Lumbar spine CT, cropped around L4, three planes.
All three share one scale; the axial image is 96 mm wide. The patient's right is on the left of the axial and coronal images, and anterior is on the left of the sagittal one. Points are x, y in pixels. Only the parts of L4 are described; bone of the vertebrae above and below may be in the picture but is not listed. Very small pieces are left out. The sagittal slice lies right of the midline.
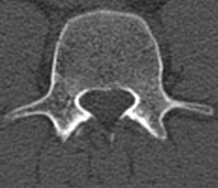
Image 1, axial, parts of L4: vertebral body of L4 at (98, 50); right pedicle of L4 at (56, 94); left pedicle of L4 at (154, 93); right transverse process of L4 at (35, 109); left transverse process of L4 at (205, 109); right superior articular process of L4 at (63, 133); left superior articular process of L4 at (157, 130); right lamina and pars region of L4 at (60, 114); left lamina and pars region of L4 at (140, 113).
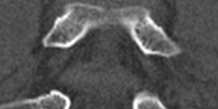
Image 2, coronal, parts of L4: vertebral body of L4 at (72, 13); right pedicle of L4 at (63, 36); left pedicle of L4 at (152, 41); left transverse process of L4 at (178, 47).
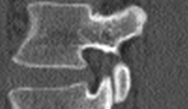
Image 3, sagittal, parts of L4: vertebral body of L4 at (53, 39); right pedicle of L4 at (93, 39); right superior articular process of L4 at (132, 19); right lamina and pars region of L4 at (113, 39); right inferior articular process of L4 at (122, 83).
Summary: On image 1 the right pedicle is about 16 mm wide and the left pedicle about 16 mm. On image 1 the pedicles lie about 22 mm apart.